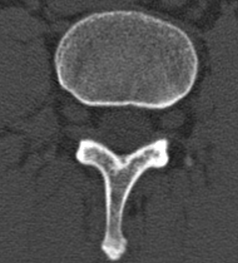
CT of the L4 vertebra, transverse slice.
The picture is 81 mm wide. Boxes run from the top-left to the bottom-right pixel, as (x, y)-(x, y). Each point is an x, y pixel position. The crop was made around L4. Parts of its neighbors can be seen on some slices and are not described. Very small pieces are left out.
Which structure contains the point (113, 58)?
The vertebral body of L4.
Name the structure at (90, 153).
The right lamina of L4.
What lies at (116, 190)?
The spinous process of L4.
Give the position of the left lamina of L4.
Box (118, 138)-(171, 181).
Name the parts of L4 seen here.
The vertebral body, both laminae and the spinous process.